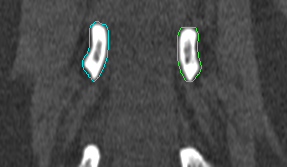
CT of the L3 vertebra, coronal slice, with regions outlined in color.
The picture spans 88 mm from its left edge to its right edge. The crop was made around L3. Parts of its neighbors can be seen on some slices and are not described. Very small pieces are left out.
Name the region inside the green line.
The left pedicle of L3.
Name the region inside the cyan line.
The right pedicle of L3.